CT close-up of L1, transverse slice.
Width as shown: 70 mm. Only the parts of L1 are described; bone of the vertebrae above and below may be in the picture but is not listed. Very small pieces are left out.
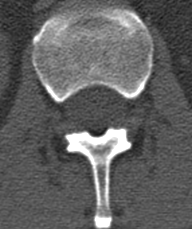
The slice cuts L1 through the vertebral body, both laminae and the spinous process.